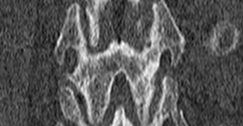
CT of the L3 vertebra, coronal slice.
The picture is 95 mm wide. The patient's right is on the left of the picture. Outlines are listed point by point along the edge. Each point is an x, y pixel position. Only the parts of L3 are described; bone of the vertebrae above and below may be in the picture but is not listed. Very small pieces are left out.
Parts of L3 on this slice: the left transverse process, both superior articular processes, both laminae with the pars regions and both inferior articular processes.
Left transverse process of L3: outline 216,21 232,24 240,32 240,46 228,55 214,56 204,47.
The right superior articular process of L3 is at outline 74,1 79,1 81,5 82,22 87,38 86,47 68,45 61,32 66,9.
Left superior articular process of L3: outline 160,0 166,1 177,23 167,45 149,48 143,39 151,22 151,5.
Right lamina and pars region of L3: outline 60,32 69,45 87,46 92,52 103,50 113,38 119,40 119,75 115,79 110,106 104,115 96,93 87,86 75,84 66,75 73,71 76,64 75,52 71,49 63,65 55,61 53,49.
The left lamina and pars region of L3 is at outline 176,23 187,39 186,53 178,65 171,63 167,51 163,54 157,77 141,91 134,113 129,86 119,74 119,40 123,38 137,48 144,44 162,47 171,40.
Right inferior articular process of L3: outline 74,83 92,88 98,95 104,115 99,125 92,125 88,123 84,102.
Position of the left inferior articular process of L3: outline 156,79 158,86 151,114 146,124 141,124 136,116 138,96 141,90.